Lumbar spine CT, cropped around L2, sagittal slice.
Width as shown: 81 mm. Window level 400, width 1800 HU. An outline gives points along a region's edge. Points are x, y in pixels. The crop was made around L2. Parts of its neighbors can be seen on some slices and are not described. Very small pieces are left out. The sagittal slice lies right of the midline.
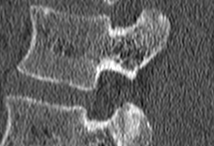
Of L2, the slice shows the vertebral body, the right pedicle, the right superior articular process and the right lamina and pars region.
Position of the vertebral body of L2: outline 29,3 112,13 116,42 95,93 16,73 29,39.
The right pedicle of L2 is at outline 116,27 127,27 124,41 123,74 107,69 115,41.
The right superior articular process of L2 is at outline 144,8 164,12 172,24 168,45 150,62 145,52 129,44 129,26.
Right lamina and pars region of L2: outline 127,27 130,27 130,45 143,50 150,58 149,64 133,80 123,75 124,40.